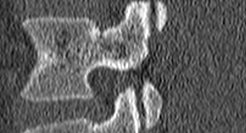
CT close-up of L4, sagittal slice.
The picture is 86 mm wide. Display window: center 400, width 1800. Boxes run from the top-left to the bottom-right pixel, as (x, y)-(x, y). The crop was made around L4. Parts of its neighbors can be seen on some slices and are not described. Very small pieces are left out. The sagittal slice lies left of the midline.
Findings: Of L4, the slice shows the vertebral body, the left pedicle, the left superior articular process, the left lamina and pars region and the left inferior articular process.
Position of the vertebral body of L4: box (18, 15)-(101, 103).
Position of the left pedicle of L4: box (98, 25)-(121, 71).
Left superior articular process of L4: box (120, 0)-(151, 41).
Left lamina and pars region of L4, in 2 parts: box (119, 25)-(149, 72); box (141, 79)-(159, 93).
The left inferior articular process of L4 is at box (141, 89)-(163, 130).